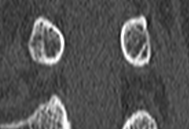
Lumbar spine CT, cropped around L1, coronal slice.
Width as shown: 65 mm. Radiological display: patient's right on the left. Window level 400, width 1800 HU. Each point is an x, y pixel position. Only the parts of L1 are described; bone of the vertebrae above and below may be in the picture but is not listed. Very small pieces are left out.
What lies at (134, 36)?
The left pedicle of L1.
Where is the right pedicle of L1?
(46, 45).
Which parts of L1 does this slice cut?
Both pedicles.
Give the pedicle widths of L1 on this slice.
On this slice the right pedicle is about 13 mm wide and the left pedicle about 10 mm.